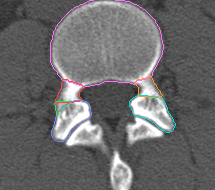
CT of the L4 vertebra, axial slice, with regions outlined in color.
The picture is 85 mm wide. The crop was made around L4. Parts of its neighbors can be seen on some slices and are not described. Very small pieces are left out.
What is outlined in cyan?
The left superior articular process of L4.
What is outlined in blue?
The right superior articular process of L4.
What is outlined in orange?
The left pedicle of L4.
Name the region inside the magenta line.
The vertebral body of L4.
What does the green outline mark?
The right lamina and pars region of L4.
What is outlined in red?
The right pedicle of L4.